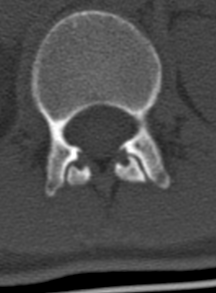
CT of the L1 vertebra, axial slice.
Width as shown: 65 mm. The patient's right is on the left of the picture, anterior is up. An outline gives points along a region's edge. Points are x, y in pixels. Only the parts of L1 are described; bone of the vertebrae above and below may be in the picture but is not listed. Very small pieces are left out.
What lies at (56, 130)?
The right pedicle of L1.
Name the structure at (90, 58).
The vertebral body of L1.
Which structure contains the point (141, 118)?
The left pedicle of L1.
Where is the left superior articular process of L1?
Outline (135, 133) (146, 134) (159, 152) (172, 179) (169, 188) (160, 188) (148, 181) (139, 162) (125, 152) (125, 141).
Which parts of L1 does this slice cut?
The vertebral body, both pedicles and both superior articular processes.